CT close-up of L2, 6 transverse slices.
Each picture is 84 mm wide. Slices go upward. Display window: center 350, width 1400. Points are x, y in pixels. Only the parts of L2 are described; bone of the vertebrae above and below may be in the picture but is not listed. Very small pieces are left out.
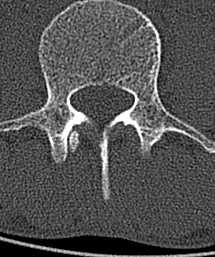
Image 1, axial, parts of L2: right inferior articular process of L2 at (74, 136).
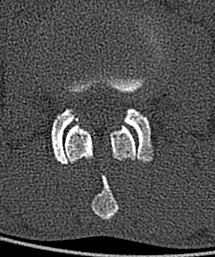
Image 2, axial, parts of L2: right lamina of L2 at (87, 147); left lamina of L2 at (118, 151); right inferior articular process of L2 at (73, 140); left inferior articular process of L2 at (129, 143); spinous process of L2 at (104, 204).
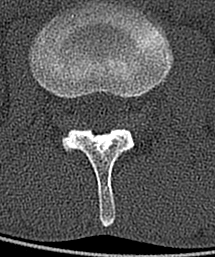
Image 3, axial, parts of L2: vertebral body of L2 at (102, 49); right lamina of L2 at (91, 144); left lamina of L2 at (117, 142); spinous process of L2 at (102, 167).
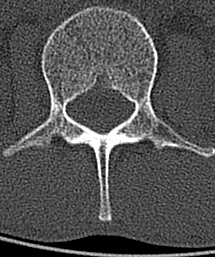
Image 4, axial, parts of L2: vertebral body of L2 at (98, 48); right pedicle of L2 at (57, 111); left pedicle of L2 at (143, 110); right transverse process of L2 at (32, 138); left transverse process of L2 at (177, 141); right lamina and pars region of L2 at (73, 132); left lamina and pars region of L2 at (128, 132); spinous process of L2 at (102, 159).
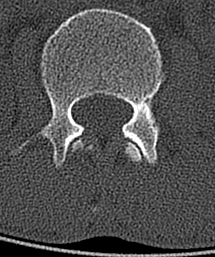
Image 5, axial, parts of L2: vertebral body of L2 at (99, 51); right pedicle of L2 at (60, 112); left pedicle of L2 at (142, 111); right transverse process of L2 at (44, 132); right superior articular process of L2 at (65, 134); left superior articular process of L2 at (133, 130); right lamina and pars region of L2 at (53, 128); left lamina and pars region of L2 at (152, 129).
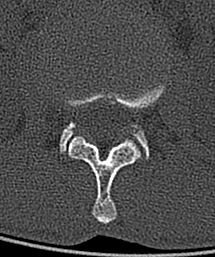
Image 6, axial, parts of L2: right superior articular process of L2 at (67, 133); left superior articular process of L2 at (138, 133).
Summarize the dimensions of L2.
Widths on image 5: right pedicle about 9 mm, left pedicle about 8 mm. The interpedicular distance on image 5 is about 23 mm. The bony canal measures about 16 mm from front to back in the midline. The vertebral body measures about 46 mm across at its waist and 34 mm from front to back.